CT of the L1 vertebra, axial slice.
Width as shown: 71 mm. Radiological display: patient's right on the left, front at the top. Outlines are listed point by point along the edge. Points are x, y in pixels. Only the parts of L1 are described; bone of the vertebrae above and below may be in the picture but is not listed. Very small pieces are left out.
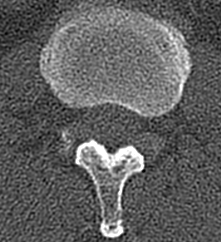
Vertebral body of L1: outline (90, 0) (168, 19) (186, 36) (194, 70) (171, 113) (145, 119) (109, 106) (71, 109) (38, 75) (35, 50) (54, 23).
Right lamina of L1: outline (93, 138) (112, 152) (110, 177) (91, 177) (74, 164) (75, 146).
The left lamina of L1 is at outline (132, 144) (146, 157) (146, 168) (129, 178) (110, 177) (112, 152).
The spinous process of L1 is at outline (92, 176) (129, 178) (122, 200) (124, 210) (122, 217) (126, 231) (116, 239) (104, 238) (99, 232) (98, 207).
Of L1, the slice shows the vertebral body, both laminae and the spinous process.